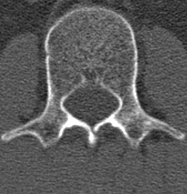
Lumbar spine CT, cropped around L2, three planes.
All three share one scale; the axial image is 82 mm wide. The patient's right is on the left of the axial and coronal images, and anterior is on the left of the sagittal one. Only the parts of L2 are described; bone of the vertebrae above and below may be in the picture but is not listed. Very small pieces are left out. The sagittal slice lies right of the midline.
Image 1, axial, parts of L2: the vertebral body, both pedicles, both transverse processes, both superior articular processes, both laminae with the pars regions and the spinous process.
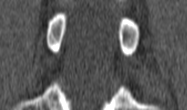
Image 2, coronal, parts of L2: both pedicles.
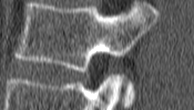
Image 3, sagittal, parts of L2: the vertebral body, the right pedicle, the right superior articular process, the right lamina and pars region and the right inferior articular process.
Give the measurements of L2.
Summary: Widths on image 1: right pedicle about 8 mm, left pedicle about 9 mm. On image 1 the pedicles lie about 23 mm apart.